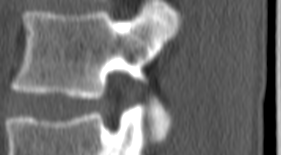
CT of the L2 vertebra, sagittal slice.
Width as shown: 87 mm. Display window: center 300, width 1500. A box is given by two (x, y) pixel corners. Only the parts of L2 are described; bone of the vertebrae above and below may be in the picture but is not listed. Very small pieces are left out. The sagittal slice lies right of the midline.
Findings: The slice cuts L2 through the vertebral body, the right pedicle, the right superior articular process, the right lamina and pars region and the right inferior articular process.
The vertebral body of L2 is at box (11, 12)-(114, 100).
Right pedicle of L2: box (107, 21)-(127, 76).
Position of the right superior articular process of L2: box (131, 0)-(183, 51).
Position of the right lamina and pars region of L2: box (126, 20)-(160, 82).
Right inferior articular process of L2: box (147, 102)-(172, 142).